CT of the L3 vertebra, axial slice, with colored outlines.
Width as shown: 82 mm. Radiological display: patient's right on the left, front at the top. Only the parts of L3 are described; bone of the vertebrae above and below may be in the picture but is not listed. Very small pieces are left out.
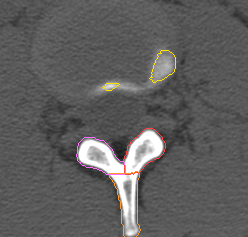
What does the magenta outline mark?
The right lamina of L3.
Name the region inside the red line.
The left lamina of L3.
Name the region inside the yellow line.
The vertebral body of L3.
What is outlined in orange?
The spinous process of L3.